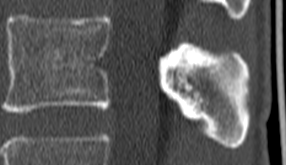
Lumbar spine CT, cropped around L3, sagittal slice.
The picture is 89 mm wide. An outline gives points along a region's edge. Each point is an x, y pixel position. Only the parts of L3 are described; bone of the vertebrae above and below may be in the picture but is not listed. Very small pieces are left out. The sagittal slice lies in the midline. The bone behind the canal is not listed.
The slice cuts L3 through the vertebral body. The bony canal measures about 15 mm from front to back in the midline.
The vertebral body of L3 is at outline (8, 15) (110, 15) (115, 31) (106, 67) (112, 107) (106, 112) (75, 106) (36, 109) (28, 115) (1, 112) (7, 83) (4, 21).